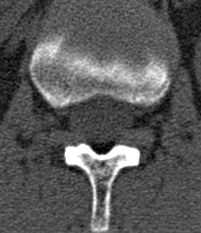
CT close-up of L1, axial slice.
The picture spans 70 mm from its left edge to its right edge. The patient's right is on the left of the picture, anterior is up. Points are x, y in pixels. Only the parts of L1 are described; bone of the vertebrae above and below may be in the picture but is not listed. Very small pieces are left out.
- The slice cuts L1 through the vertebral body, both laminae and the spinous process.
Position of the vertebral body of L1: (64, 74).
The right lamina of L1 is at (82, 155).
Left lamina of L1: (121, 156).
Spinous process of L1: (101, 182).